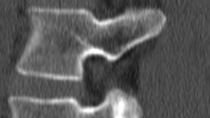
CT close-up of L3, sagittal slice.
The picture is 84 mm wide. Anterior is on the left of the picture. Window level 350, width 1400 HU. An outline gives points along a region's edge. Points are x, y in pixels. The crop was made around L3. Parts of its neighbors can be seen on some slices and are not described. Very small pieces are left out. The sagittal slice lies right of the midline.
Findings: Of L3, the slice shows the vertebral body, the right pedicle, the right superior articular process and the right lamina and pars region.
Position of the vertebral body of L3: outline 30,7 88,9 95,15 83,82 30,79 14,71 30,32.
Position of the right pedicle of L3: outline 97,19 112,19 110,62 100,57 89,57 88,40.
Right superior articular process of L3: outline 139,6 162,9 167,18 161,34 147,42 140,42 118,19 126,8.
The right lamina and pars region of L3 is at outline 114,17 118,17 124,27 132,34 135,34 141,44 131,49 116,62 110,62 112,19.